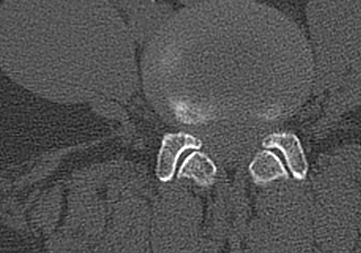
Lumbar spine CT, cropped around L4, axial slice.
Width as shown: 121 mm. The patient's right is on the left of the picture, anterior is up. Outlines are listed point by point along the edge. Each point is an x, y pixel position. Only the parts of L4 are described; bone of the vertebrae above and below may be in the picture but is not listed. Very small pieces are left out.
The slice cuts L4 through both laminae and both inferior articular processes.
{"right lamina of L4": "outline (207, 154) (218, 166) (216, 170) (218, 173) (214, 185) (203, 187) (194, 180) (197, 179) (207, 161)", "left lamina of L4": "outline (256, 157) (266, 178) (270, 182) (266, 184) (255, 184) (256, 179) (249, 173) (248, 165)", "right inferior articular process of L4": "outline (194, 151) (207, 153) (207, 162) (197, 180) (177, 177) (183, 160)", "left inferior articular process of L4": "outline (263, 148) (274, 151) (282, 158) (289, 171) (288, 179) (279, 178) (272, 181) (266, 179) (256, 158)"}